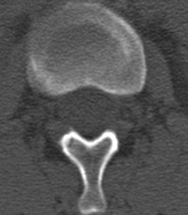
CT close-up of L1, axial slice.
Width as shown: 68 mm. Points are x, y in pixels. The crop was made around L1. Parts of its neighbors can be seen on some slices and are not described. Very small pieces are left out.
Position of the vertebral body of L1: (116, 64).
Position of the right lamina of L1: (75, 147).
Position of the left lamina of L1: (106, 145).
Position of the spinous process of L1: (92, 201).
Findings: Parts of L1 on this slice: the vertebral body, both laminae and the spinous process.